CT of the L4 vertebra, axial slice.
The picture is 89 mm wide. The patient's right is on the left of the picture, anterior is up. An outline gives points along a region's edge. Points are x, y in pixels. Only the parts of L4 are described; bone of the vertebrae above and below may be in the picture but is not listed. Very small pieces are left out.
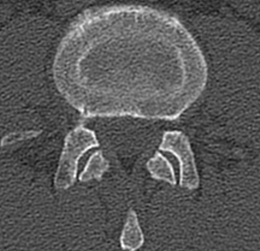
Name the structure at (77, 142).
The right superior articular process of L4.
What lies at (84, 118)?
The right pedicle of L4.
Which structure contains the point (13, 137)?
The right transverse process of L4.
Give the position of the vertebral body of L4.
Outline (115, 2) (177, 13) (201, 43) (209, 61) (207, 89) (182, 116) (95, 119) (55, 90) (54, 49) (70, 20) (85, 8).
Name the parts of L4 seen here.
The vertebral body, both pedicles, the right transverse process and both superior articular processes.